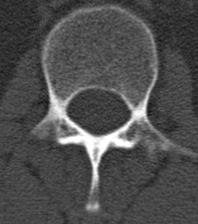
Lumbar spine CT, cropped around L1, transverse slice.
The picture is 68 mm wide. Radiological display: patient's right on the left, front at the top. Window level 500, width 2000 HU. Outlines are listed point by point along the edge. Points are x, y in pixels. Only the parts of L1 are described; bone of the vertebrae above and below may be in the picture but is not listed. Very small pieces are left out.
The slice cuts L1 through the vertebral body, both pedicles, the left transverse process, both laminae with the pars regions and the spinous process. Widths on this slice: right pedicle about 6 mm, left pedicle about 7 mm. On this slice the pedicles lie about 21 mm apart.
Vertebral body of L1: outline (100, 5) (130, 10) (154, 33) (159, 69) (148, 104) (127, 105) (94, 90) (72, 100) (48, 95) (41, 67) (47, 33) (70, 12).
Position of the right pedicle of L1: outline (50, 96) (72, 100) (67, 109) (70, 119) (43, 120) (48, 109).
Left pedicle of L1: outline (128, 104) (148, 104) (150, 124) (129, 122).
Left transverse process of L1: outline (163, 135) (167, 138) (190, 148) (197, 156) (187, 157) (164, 150) (165, 139).
The right lamina and pars region of L1 is at outline (42, 119) (71, 119) (97, 135) (96, 160) (89, 159) (81, 146) (60, 146) (50, 138) (32, 139) (34, 126).
The left lamina and pars region of L1 is at outline (128, 121) (151, 123) (165, 138) (164, 151) (152, 159) (139, 144) (133, 149) (111, 148) (102, 160) (96, 160) (97, 135) (106, 134).
Position of the spinous process of L1: outline (89, 159) (102, 160) (98, 190) (100, 210) (95, 213) (84, 209) (90, 189).